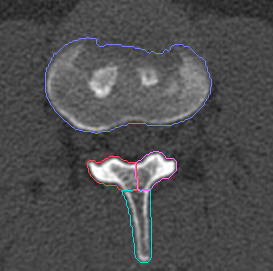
CT close-up of L2, transverse slice, with outlines drawn in.
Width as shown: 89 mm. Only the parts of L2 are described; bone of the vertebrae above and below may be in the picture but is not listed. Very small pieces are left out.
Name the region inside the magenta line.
The left lamina of L2.
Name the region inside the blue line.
The vertebral body of L2.
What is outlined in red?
The right lamina of L2.
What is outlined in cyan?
The spinous process of L2.